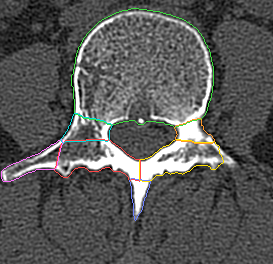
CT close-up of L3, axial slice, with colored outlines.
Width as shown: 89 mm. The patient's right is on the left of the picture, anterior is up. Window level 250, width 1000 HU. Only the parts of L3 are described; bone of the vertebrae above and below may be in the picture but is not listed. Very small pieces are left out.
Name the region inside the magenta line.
The right transverse process of L3.
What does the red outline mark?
The right lamina and pars region of L3.
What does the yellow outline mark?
The left lamina and pars region of L3.
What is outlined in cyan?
The right pedicle of L3.
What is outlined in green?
The vertebral body of L3.
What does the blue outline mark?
The spinous process of L3.
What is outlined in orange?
The left pedicle of L3.